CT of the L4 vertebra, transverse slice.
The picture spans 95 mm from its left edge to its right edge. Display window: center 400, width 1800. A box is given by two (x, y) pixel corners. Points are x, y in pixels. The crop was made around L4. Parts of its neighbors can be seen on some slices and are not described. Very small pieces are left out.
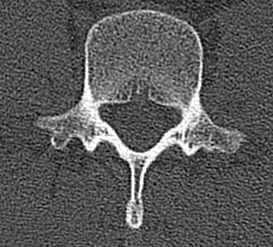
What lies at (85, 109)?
The right pedicle of L4.
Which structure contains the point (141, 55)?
The vertebral body of L4.
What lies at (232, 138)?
The left transverse process of L4.
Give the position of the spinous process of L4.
Box (124, 164)-(148, 231).
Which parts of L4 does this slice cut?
The vertebral body, both pedicles, both transverse processes, both laminae with the pars regions and the spinous process.
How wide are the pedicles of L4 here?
Widths on this slice: right pedicle about 8 mm, left pedicle about 8 mm.